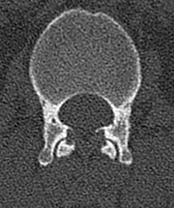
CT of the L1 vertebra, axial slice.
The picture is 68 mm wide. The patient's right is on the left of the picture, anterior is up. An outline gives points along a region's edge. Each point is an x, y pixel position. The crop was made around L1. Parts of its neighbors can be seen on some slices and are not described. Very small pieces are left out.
Findings: Parts of L1 on this slice: the vertebral body, both pedicles, both superior articular processes and both laminae with the pars regions.
Position of the vertebral body of L1: outline 74,8 109,14 133,38 143,79 132,105 109,106 87,94 62,107 40,103 28,71 32,49 51,19.
The right pedicle of L1 is at outline 41,103 60,105 59,115 55,117 43,116.
Left pedicle of L1: outline 121,104 132,105 129,119 113,117 110,106.
Right superior articular process of L1: outline 54,119 60,119 68,125 67,137 57,146 54,161 47,167 42,167 37,162 37,154 43,145 43,131.
The left superior articular process of L1 is at outline 114,120 124,127 129,137 129,147 133,154 133,163 131,165 119,162 116,145 104,135 102,127.
The right lamina and pars region of L1 is at outline 43,116 58,116 59,119 53,120 43,131.
The left lamina and pars region of L1 is at outline 114,118 130,119 131,130 129,137 124,128.